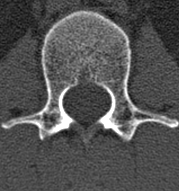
CT of the L2 vertebra, three planes.
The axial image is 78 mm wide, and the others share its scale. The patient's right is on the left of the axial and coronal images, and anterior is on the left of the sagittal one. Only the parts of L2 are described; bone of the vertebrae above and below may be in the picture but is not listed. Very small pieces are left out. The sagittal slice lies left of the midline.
Image 1, axial, parts of L2: the vertebral body, both pedicles, both transverse processes, both superior articular processes and both laminae with the pars regions.
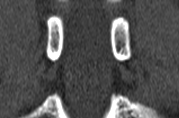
Image 2, coronal, parts of L2: the vertebral body and both pedicles.
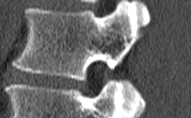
Image 3, sagittal, parts of L2: the vertebral body, the left pedicle, the left superior articular process, the left lamina and pars region and the left inferior articular process.
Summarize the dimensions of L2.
- On image 1 the right pedicle is about 7 mm wide and the left pedicle about 8 mm.
- On image 1 the pedicles lie about 20 mm apart.